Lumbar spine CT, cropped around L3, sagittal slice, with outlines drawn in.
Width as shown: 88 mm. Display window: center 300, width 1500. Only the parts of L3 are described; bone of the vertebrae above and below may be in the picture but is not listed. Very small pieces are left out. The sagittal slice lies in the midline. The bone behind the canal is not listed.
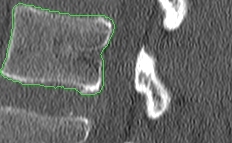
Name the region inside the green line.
The vertebral body of L3.